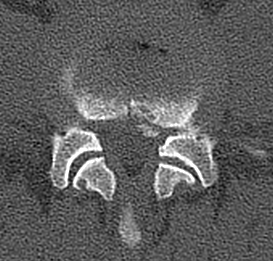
Lumbar spine CT, cropped around L4, transverse slice.
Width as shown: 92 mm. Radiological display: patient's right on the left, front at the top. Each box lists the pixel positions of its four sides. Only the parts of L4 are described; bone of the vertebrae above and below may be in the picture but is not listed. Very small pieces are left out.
Parts of L4 on this slice: both laminae, both inferior articular processes and the spinous process.
{"right lamina of L4": "box left=94, top=164, right=117, bottom=202", "left lamina of L4": "box left=153, top=169, right=175, bottom=200", "right inferior articular process of L4": "box left=72, top=155, right=107, bottom=191", "left inferior articular process of L4": "box left=157, top=161, right=196, bottom=186", "spinous process of L4": "box left=118, top=208, right=142, bottom=248"}